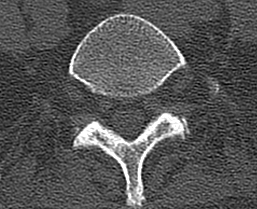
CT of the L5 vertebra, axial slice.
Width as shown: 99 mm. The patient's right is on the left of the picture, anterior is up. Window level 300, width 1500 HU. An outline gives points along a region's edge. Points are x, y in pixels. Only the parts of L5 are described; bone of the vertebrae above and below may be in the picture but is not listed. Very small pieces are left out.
Of L5, the slice shows the vertebral body, the left transverse process, the right lamina, the left lamina and pars region, the left inferior articular process and the spinous process.
Position of the vertebral body of L5: outline 121,12 161,27 189,63 143,98 97,96 66,72 81,36.
Position of the left transverse process of L5: outline 207,82 216,82 221,90 220,94 212,95.
Right lamina of L5: outline 91,119 131,142 131,157 106,155 97,146 73,147 77,134.
Position of the left lamina and pars region of L5: outline 163,112 172,113 179,118 178,135 159,142 147,156 131,156 131,141 143,132 155,117.
Position of the left inferior articular process of L5: outline 178,120 184,124 185,138 183,141 178,136.
Position of the spinous process of L5: outline 112,156 146,156 141,176 147,200 139,208 125,204 128,195 124,173.